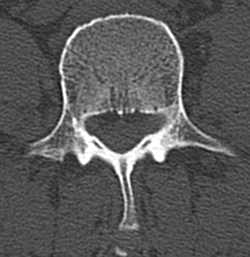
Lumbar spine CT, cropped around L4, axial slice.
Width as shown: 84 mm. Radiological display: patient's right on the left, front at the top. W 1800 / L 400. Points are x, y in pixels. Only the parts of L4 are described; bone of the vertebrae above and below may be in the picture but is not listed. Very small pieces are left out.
Vertebral body of L4: (123, 63).
Position of the right pedicle of L4: (69, 125).
The left pedicle of L4 is at (178, 123).
The right transverse process of L4 is at (42, 147).
Left transverse process of L4: (197, 138).
Right lamina and pars region of L4: (84, 149).
Position of the left lamina and pars region of L4: (158, 148).
Spinous process of L4, in 2 parts: (129, 221); (118, 251).
The slice cuts L4 through the vertebral body, both pedicles, both transverse processes, both laminae with the pars regions and the spinous process. Width of the right pedicle on this slice: about 9 mm.